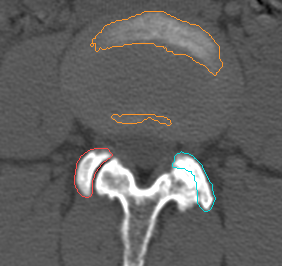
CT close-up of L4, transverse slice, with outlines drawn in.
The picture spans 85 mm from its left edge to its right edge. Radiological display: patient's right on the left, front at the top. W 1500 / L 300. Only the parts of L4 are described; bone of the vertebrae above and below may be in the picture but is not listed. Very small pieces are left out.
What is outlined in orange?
The vertebral body of L4.
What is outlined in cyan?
The left superior articular process of L4.
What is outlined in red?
The right superior articular process of L4.